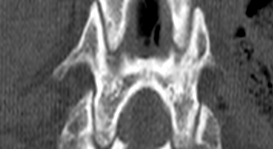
CT close-up of L4, coronal slice.
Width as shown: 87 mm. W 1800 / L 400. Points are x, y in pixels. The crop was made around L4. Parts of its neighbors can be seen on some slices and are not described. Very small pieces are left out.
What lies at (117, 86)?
The right lamina and pars region of L4.
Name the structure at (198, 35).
The left superior articular process of L4.
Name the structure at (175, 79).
The left lamina and pars region of L4.
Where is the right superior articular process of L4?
(94, 35).
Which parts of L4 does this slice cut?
Both superior articular processes, both laminae with the pars regions and both inferior articular processes.